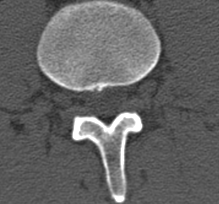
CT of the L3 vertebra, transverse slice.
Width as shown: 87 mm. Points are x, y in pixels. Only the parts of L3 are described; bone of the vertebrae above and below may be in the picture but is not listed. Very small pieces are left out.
Findings: The slice cuts L3 through the vertebral body, both laminae and the spinous process.
Position of the vertebral body of L3: (89, 46).
Right lamina of L3: (84, 127).
The left lamina of L3 is at (127, 122).
The spinous process of L3 is at (113, 158).